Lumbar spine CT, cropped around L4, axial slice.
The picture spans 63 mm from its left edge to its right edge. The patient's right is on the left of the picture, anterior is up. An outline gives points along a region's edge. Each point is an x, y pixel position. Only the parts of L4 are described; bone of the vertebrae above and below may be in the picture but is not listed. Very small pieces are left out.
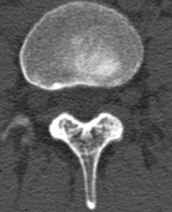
The slice cuts L4 through the vertebral body, both laminae and the spinous process.
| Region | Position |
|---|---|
| vertebral body of L4 | outline 71,0 111,5 139,30 145,59 131,80 114,89 60,91 25,81 17,52 26,34 45,12 |
| right lamina of L4 | outline 63,111 84,122 85,148 72,150 64,142 50,136 50,121 |
| left lamina of L4 | outline 101,112 112,113 118,117 124,124 124,135 121,141 110,142 104,148 86,146 84,122 88,122 |
| spinous process of L4 | outline 86,146 103,147 97,167 97,207 94,210 86,207 81,167 73,150 |